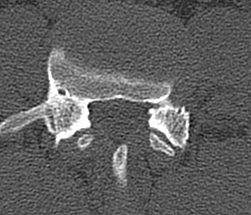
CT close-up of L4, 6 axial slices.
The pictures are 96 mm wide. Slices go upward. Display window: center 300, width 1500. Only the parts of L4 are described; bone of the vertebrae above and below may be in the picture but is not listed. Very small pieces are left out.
Image 1, axial, parts of L4: both inferior articular processes.
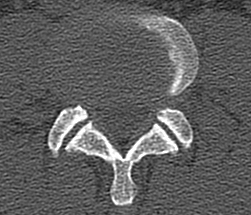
Image 2, axial, parts of L4: the vertebral body, both laminae, both inferior articular processes and the spinous process.
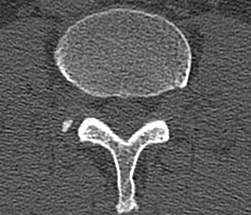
Image 3, axial, parts of L4: the vertebral body, both laminae and the spinous process.
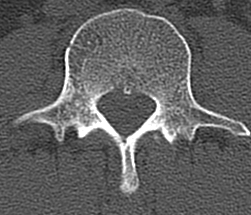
Image 4, axial, parts of L4: the vertebral body, both pedicles, both transverse processes, the left superior articular process, both laminae with the pars regions and the spinous process.
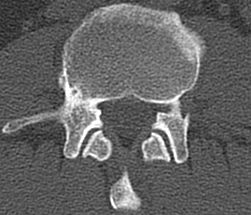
Image 5, axial, parts of L4: the vertebral body, both pedicles, the right transverse process, both superior articular processes and the right lamina and pars region.
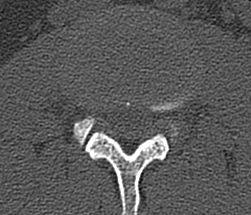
Image 6, axial, parts of L4: both superior articular processes.
Widths on image 4: right pedicle about 15 mm, left pedicle about 15 mm. The interpedicular distance on image 4 is about 22 mm. The bony canal measures about 15 mm from front to back in the midline. The body is about 50 mm wide and 33 mm deep at mid-height.